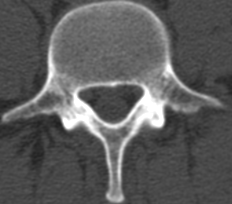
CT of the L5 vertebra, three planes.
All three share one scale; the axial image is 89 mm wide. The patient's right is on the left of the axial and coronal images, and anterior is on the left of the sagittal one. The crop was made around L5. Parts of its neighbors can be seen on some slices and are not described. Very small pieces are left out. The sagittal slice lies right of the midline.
Image 1, axial, parts of L5: the vertebral body, both pedicles, both transverse processes and both laminae with the pars regions.
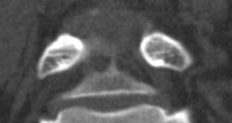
Image 2, coronal, parts of L5: the vertebral body, both pedicles and both transverse processes.
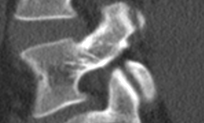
Image 3, sagittal, parts of L5: the vertebral body, the right pedicle, the right superior articular process, the right lamina and pars region and the right inferior articular process.
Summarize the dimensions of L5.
The bony canal measures about 13 mm from front to back in the midline.